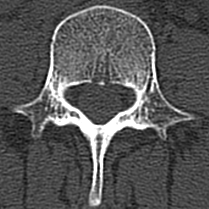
CT of the L4 vertebra, transverse slice.
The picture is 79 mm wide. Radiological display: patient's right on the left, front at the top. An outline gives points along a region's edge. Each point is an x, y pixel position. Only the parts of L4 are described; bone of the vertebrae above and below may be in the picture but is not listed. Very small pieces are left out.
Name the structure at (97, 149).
The spinous process of L4.
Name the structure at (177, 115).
The left transverse process of L4.
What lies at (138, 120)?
The left lamina and pars region of L4.
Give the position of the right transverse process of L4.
Outline (39, 96) (38, 106) (30, 117) (11, 112) (9, 108) (11, 105) (30, 102).
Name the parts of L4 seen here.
The vertebral body, both pedicles, both transverse processes, both laminae with the pars regions and the spinous process.
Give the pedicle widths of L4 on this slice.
On this slice the right pedicle is about 9 mm wide and the left pedicle about 10 mm.